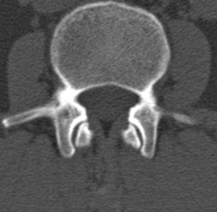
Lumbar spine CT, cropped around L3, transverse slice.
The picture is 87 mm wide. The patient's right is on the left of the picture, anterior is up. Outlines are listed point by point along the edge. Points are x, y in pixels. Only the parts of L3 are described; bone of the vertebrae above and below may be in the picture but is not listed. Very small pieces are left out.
Position of the vertebral body of L3: outline 107,0 142,7 163,23 172,57 154,86 83,93 53,71 49,43 60,19 75,7.
Right pedicle of L3: outline 59,80 83,90 78,97 78,101 51,103.
Left pedicle of L3: outline 152,85 157,97 157,105 137,104 139,98 132,91.
The right transverse process of L3 is at outline 50,101 49,117 41,117 10,128 2,126 2,118 26,109 42,106.
The left transverse process of L3 is at outline 162,111 183,113 198,119 199,123 194,125 178,123 172,117 162,114.
The right superior articular process of L3 is at outline 77,101 86,107 88,120 81,123 73,135 76,153 71,158 64,158 57,148 56,126 63,109.
The left superior articular process of L3 is at outline 136,104 141,104 150,112 157,125 157,148 153,158 145,158 141,155 142,138 137,128 128,123 129,110.
Position of the right lamina and pars region of L3: outline 65,101 73,103 70,103 63,110 57,124 56,131 49,118 50,104 52,102 57,103.
The left lamina and pars region of L3 is at outline 142,105 157,105 161,108 162,115 158,126 154,123 150,113.
The slice cuts L3 through the vertebral body, both pedicles, both transverse processes, both superior articular processes and both laminae with the pars regions. Width of the left pedicle on this slice: about 7 mm.